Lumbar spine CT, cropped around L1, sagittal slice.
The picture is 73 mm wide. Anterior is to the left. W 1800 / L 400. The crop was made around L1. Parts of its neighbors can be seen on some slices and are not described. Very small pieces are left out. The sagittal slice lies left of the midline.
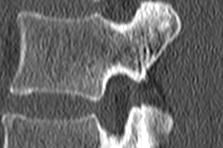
Of L1, the slice shows the vertebral body, the left pedicle, the left superior articular process, the left lamina and pars region and the left inferior articular process.